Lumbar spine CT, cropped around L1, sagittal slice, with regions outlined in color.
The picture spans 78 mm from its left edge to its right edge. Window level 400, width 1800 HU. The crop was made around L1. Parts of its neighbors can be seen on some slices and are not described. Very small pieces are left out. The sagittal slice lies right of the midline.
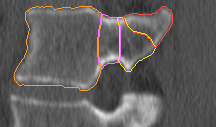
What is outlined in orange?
The vertebral body of L1.
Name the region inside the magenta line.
The right pedicle of L1.
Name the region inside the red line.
The right superior articular process of L1.
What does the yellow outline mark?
The right lamina and pars region of L1.